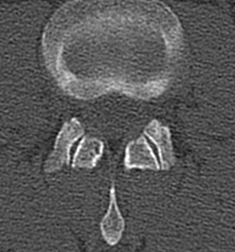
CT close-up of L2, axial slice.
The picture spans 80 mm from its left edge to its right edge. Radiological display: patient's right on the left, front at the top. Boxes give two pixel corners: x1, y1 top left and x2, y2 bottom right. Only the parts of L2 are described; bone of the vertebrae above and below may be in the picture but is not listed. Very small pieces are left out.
The slice cuts L2 through both laminae, both inferior articular processes and the spinous process.
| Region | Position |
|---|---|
| right lamina of L2 | box x1=80 y1=138 x2=105 y2=170 |
| left lamina of L2 | box x1=123 y1=140 x2=149 y2=171 |
| right inferior articular process of L2 | box x1=71 y1=139 x2=89 y2=169 |
| left inferior articular process of L2 | box x1=137 y1=137 x2=161 y2=171 |
| spinous process of L2 | box x1=99 y1=187 x2=126 y2=245 |